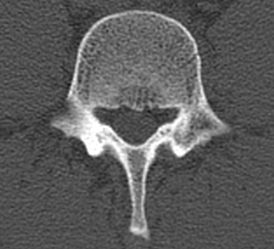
CT of the L4 vertebra, transverse slice.
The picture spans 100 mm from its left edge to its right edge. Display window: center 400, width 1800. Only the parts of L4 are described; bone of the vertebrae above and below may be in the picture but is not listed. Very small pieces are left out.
Parts of L4 on this slice: the vertebral body, both pedicles, both transverse processes, both laminae with the pars regions and the spinous process. On this slice the right pedicle is about 11 mm wide and the left pedicle about 12 mm.